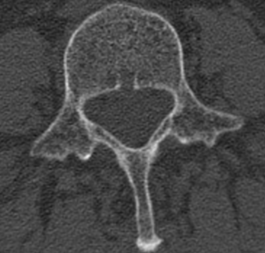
CT of the L4 vertebra, transverse slice.
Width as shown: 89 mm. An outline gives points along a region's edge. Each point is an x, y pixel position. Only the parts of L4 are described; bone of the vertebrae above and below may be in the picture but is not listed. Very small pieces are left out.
- Parts of L4 on this slice: the vertebral body, both pedicles, both transverse processes, both laminae with the pars regions and the spinous process.
- Widths on this slice: right pedicle about 8 mm, left pedicle about 7 mm.
- The interpedicular distance on this slice is about 29 mm.
The vertebral body of L4 is at outline (113, 3) (154, 10) (176, 28) (186, 78) (169, 92) (87, 99) (64, 88) (62, 55) (71, 31).
The right pedicle of L4 is at outline (64, 88) (89, 99) (85, 105) (85, 114) (92, 123) (52, 123) (60, 109).
Left pedicle of L4: outline (184, 78) (197, 96) (213, 108) (208, 115) (168, 115) (173, 106) (173, 100) (168, 92).
Right transverse process of L4: outline (48, 127) (47, 144) (37, 152) (31, 152) (32, 143).
Left transverse process of L4: outline (213, 108) (241, 115) (245, 124) (239, 131) (223, 134) (217, 130) (208, 114).
Position of the right lamina and pars region of L4: outline (51, 122) (102, 125) (126, 144) (135, 146) (139, 173) (126, 176) (114, 155) (102, 146) (87, 162) (75, 156) (70, 156) (64, 162) (31, 157) (30, 152) (36, 152) (47, 143).
Position of the left lamina and pars region of L4: outline (167, 114) (209, 115) (217, 129) (225, 134) (213, 148) (201, 143) (181, 145) (168, 139) (161, 144) (150, 174) (139, 173) (135, 146) (141, 146).
Spinous process of L4: outline (134, 173) (147, 173) (150, 178) (157, 230) (163, 240) (154, 252) (141, 252) (136, 246) (135, 207) (126, 178).